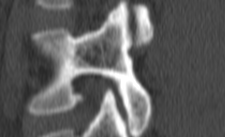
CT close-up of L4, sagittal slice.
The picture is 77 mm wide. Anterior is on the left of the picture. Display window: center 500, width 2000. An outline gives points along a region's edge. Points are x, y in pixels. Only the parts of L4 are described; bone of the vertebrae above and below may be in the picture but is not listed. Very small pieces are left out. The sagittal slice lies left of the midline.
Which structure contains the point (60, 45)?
The vertebral body of L4.
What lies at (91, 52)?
The left pedicle of L4.
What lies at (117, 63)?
The left lamina and pars region of L4.
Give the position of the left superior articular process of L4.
Outline 121,0 127,0 131,7 130,24 133,43 130,49 117,46 109,40 102,28 108,12.